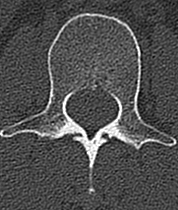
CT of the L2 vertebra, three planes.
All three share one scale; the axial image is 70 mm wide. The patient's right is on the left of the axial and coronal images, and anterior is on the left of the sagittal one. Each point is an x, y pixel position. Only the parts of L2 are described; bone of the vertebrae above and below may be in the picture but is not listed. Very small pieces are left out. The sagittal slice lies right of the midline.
Image 1, axial, parts of L2: vertebral body of L2 at (97, 52); right pedicle of L2 at (55, 104); left pedicle of L2 at (130, 109); right transverse process of L2 at (24, 126); left transverse process of L2 at (153, 135); right lamina and pars region of L2 at (52, 125); left lamina and pars region of L2 at (131, 131); spinous process of L2 at (91, 152).
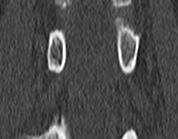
Image 2, coronal, parts of L2: vertebral body of L2 at (123, 30); right pedicle of L2 at (56, 51); left pedicle of L2 at (128, 52).
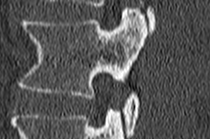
Image 3, sagittal, parts of L2: vertebral body of L2 at (64, 49); right pedicle of L2 at (102, 62); right superior articular process of L2 at (136, 26); right lamina and pars region of L2 at (125, 55); right inferior articular process of L2 at (132, 108).
- On image 1 the right pedicle is about 8 mm wide and the left pedicle about 8 mm.
- The interpedicular distance on image 1 is about 20 mm.